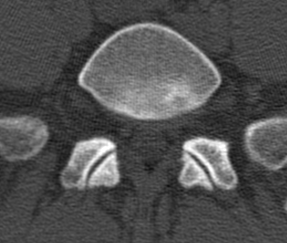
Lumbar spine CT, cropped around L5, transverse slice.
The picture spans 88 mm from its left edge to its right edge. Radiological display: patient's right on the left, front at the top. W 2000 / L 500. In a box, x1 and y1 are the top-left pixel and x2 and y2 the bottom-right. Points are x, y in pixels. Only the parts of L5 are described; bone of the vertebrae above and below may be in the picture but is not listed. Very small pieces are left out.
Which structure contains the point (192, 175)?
The left inferior articular process of L5.
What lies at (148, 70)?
The vertebral body of L5.
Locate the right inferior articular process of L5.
Box x1=87 y1=150 x2=122 y2=188.
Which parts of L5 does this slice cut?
The vertebral body and both inferior articular processes.